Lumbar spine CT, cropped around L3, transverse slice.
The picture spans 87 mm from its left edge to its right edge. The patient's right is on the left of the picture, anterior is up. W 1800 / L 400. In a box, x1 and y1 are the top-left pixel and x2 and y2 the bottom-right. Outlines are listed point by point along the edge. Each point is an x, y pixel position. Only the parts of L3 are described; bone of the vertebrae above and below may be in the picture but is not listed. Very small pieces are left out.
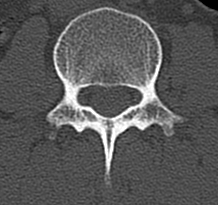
- Of L3, the slice shows the vertebral body, both pedicles, the left transverse process, both laminae with the pars regions and the spinous process.
- On this slice the right pedicle is about 6 mm wide and the left pedicle about 6 mm.
- The interpedicular distance on this slice is about 24 mm.
Position of the vertebral body of L3: box x1=53 y1=6 x2=163 y2=90.
Right pedicle of L3: box x1=55 y1=87 x2=92 y2=108.
Position of the left pedicle of L3: box x1=129 y1=87 x2=165 y2=108.
The left transverse process of L3 is at outline 169,109 187,119 182,123 176,123 173,125 173,120.
Right lamina and pars region of L3: box x1=48 y1=108 x2=110 y2=137.
Left lamina and pars region of L3: box x1=110 y1=106 x2=174 y2=137.
The spinous process of L3 is at box x1=101 y1=136 x2=117 y2=187.